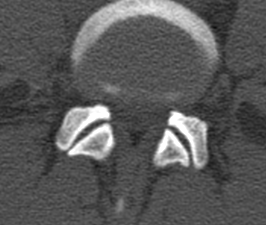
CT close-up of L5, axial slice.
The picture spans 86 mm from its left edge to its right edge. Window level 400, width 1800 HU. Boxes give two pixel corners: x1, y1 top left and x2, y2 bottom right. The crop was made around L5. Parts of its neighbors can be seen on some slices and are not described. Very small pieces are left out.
The slice cuts L5 through the vertebral body and both superior articular processes.
{"vertebral body of L5": "box x1=94 y1=77 x2=121 y2=94", "right superior articular process of L5": "box x1=54 y1=103 x2=112 y2=151", "left superior articular process of L5": "box x1=165 y1=109 x2=209 y2=171"}